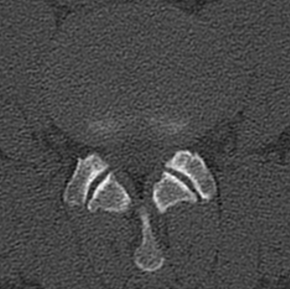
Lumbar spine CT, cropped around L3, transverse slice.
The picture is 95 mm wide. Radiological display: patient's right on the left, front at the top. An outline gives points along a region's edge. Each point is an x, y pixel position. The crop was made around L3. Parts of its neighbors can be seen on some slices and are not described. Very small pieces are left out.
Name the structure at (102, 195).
The right inferior articular process of L3.
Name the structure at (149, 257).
The spinous process of L3.
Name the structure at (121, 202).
The right lamina of L3.
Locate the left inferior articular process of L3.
Outline 163,171 172,172 183,179 196,193 198,201 186,203 178,200 165,185 161,177.